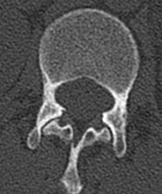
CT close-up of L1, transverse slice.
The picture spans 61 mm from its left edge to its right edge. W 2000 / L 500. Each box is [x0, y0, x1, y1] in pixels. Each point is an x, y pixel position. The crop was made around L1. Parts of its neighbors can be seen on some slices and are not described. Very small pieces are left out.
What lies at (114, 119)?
The left superior articular process of L1.
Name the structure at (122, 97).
The left pedicle of L1.
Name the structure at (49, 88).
The right pedicle of L1.
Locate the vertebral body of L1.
Box [38, 8, 140, 93].